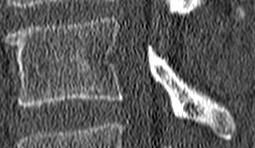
CT of the L4 vertebra, sagittal slice.
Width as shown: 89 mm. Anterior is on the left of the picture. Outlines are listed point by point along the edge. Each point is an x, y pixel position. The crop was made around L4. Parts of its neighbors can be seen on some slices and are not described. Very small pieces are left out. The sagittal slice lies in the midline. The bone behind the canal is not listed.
Findings: Of L4, the slice shows the vertebral body. The body is about 29 mm high at the front, 27 mm centrally and 30 mm at the back. Midline anteroposterior diameter of the bony canal: about 11 mm.
Vertebral body of L4: outline (107, 16) (121, 26) (116, 60) (124, 101) (20, 110) (16, 61) (5, 35) (28, 25) (77, 25).